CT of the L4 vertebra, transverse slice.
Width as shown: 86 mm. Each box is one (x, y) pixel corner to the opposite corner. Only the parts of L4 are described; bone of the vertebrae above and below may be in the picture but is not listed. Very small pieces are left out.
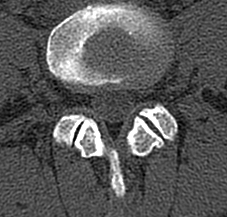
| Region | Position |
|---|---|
| vertebral body of L4 | box (44, 4) to (163, 85) |
| right lamina of L4 | box (78, 122) to (103, 158) |
| left lamina of L4 | box (125, 126) to (154, 157) |
| right inferior articular process of L4 | box (74, 118) to (94, 148) |
| left inferior articular process of L4 | box (133, 117) to (163, 148) |
| spinous process of L4 | box (109, 159) to (127, 197) |
The slice cuts L4 through the vertebral body, both laminae, both inferior articular processes and the spinous process.